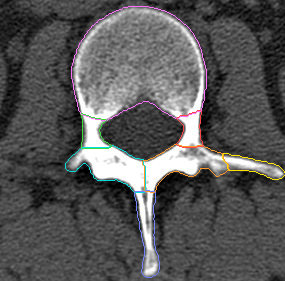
CT of the L2 vertebra, transverse slice, with colored outlines.
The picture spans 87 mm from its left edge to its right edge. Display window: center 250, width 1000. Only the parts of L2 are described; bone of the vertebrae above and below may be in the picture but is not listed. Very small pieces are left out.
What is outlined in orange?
The left lamina and pars region of L2.
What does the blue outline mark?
The spinous process of L2.
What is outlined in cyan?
The right lamina and pars region of L2.
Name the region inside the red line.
The left pedicle of L2.
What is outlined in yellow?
The left transverse process of L2.
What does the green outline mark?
The right pedicle of L2.
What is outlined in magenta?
The vertebral body of L2.